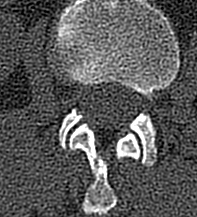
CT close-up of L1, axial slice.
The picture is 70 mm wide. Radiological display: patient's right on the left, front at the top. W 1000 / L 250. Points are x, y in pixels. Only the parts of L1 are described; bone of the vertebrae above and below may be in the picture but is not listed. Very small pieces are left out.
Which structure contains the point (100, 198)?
The spinous process of L1.
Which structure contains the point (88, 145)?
The right lamina of L1.
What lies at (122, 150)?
The left lamina of L1.
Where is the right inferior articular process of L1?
(75, 138).
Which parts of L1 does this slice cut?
Both laminae, both inferior articular processes and the spinous process.